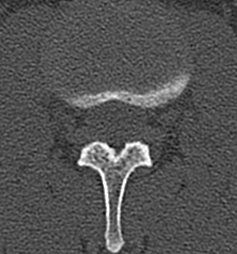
Lumbar spine CT, cropped around L2, transverse slice.
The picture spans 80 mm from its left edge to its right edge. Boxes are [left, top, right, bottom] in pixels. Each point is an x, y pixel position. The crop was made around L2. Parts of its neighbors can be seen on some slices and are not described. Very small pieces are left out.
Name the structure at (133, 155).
The left lamina of L2.
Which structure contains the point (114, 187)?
The spinous process of L2.
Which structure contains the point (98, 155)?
The right lamina of L2.
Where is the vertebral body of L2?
Box [60, 65, 192, 110].